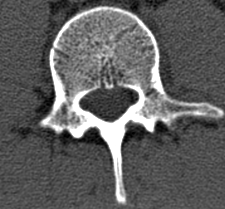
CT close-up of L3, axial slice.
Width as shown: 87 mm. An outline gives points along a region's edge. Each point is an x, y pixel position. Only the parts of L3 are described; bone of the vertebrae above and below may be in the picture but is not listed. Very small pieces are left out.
Parts of L3 on this slice: the vertebral body, both pedicles, the left transverse process, both laminae with the pars regions and the spinous process. Widths on this slice: right pedicle about 10 mm, left pedicle about 11 mm.
{"vertebral body of L3": "outline 104,4 132,10 153,30 162,80 87,95 52,84 47,58 55,33 77,11", "right pedicle of L3": "outline 54,84 72,92 87,93 80,103 83,110 51,112 50,108 54,99", "left pedicle of L3": "outline 158,80 162,80 166,92 176,102 131,107 138,100 138,95 133,88", "left transverse process of L3": "outline 176,100 211,103 224,109 224,116 222,119 182,116", "right lamina and pars region of L3": "outline 84,109 112,122 114,143 107,145 95,128 91,128 82,138 73,138 67,132 56,135 43,128 42,120 50,112 72,112", "left lamina and pars region of L3": "outline 167,102 176,102 179,106 182,116 179,120 171,126 158,122 154,133 149,133 142,126 132,122 127,126 127,133 122,145 114,143 112,122 128,107 152,106", "spinous process of L3": "outline 110,143 120,143 122,145 123,176 127,192 126,205 117,204 114,198 112,161 108,150"}